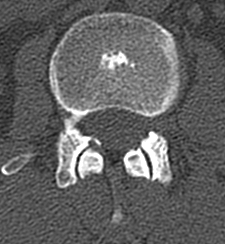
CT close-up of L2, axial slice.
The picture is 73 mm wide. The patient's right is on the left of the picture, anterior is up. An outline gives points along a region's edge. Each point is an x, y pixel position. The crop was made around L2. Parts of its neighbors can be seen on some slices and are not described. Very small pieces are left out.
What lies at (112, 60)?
The vertebral body of L2.
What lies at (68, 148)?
The right superior articular process of L2.
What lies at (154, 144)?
The left superior articular process of L2.
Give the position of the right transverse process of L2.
Outline 27,151 37,154 19,173 10,176 1,174 0,167 5,162.
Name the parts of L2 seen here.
The vertebral body, the right pedicle, the right transverse process and both superior articular processes.